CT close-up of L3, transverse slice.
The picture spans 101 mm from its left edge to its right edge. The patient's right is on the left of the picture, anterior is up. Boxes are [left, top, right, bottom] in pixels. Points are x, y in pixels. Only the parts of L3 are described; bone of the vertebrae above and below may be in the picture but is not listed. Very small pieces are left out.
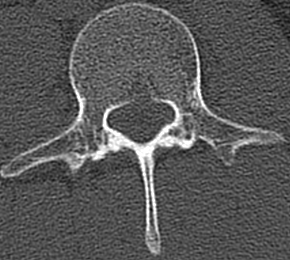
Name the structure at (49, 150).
The right transverse process of L3.
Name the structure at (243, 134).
The left transverse process of L3.
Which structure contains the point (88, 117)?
The right pedicle of L3.
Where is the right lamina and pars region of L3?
Box [57, 127, 148, 177].
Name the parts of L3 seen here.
The vertebral body, both pedicles, both transverse processes, both laminae with the pars regions and the spinous process.
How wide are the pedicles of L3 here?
Widths on this slice: right pedicle about 11 mm, left pedicle about 12 mm.